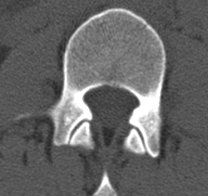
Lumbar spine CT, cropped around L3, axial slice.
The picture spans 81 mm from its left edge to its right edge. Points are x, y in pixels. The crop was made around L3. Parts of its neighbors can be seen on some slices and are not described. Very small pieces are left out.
Position of the vertebral body of L3: (116, 47).
Position of the right pedicle of L3: (68, 92).
Position of the left pedicle of L3: (152, 101).
The right superior articular process of L3 is at (63, 131).
The left superior articular process of L3 is at (151, 139).
Right lamina and pars region of L3: (59, 109).
Position of the left lamina and pars region of L3: (154, 116).
Of L3, the slice shows the vertebral body, both pedicles, both superior articular processes and both laminae with the pars regions. Widths on this slice: right pedicle about 9 mm, left pedicle about 9 mm. The interpedicular distance on this slice is about 20 mm.